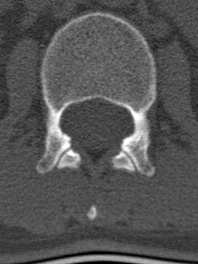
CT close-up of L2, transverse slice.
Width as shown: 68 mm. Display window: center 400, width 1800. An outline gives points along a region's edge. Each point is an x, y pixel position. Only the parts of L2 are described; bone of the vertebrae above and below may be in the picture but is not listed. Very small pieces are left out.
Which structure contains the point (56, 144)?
The right superior articular process of L2.
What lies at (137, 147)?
The left superior articular process of L2.
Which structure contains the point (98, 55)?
The vertebral body of L2.
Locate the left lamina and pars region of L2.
Outline (133, 127) (138, 129) (145, 129) (147, 128) (148, 129) (150, 128) (151, 130) (151, 142) (150, 144) (142, 137) (129, 136) (131, 133).